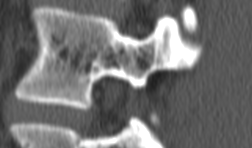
Lumbar spine CT, cropped around L4, sagittal slice.
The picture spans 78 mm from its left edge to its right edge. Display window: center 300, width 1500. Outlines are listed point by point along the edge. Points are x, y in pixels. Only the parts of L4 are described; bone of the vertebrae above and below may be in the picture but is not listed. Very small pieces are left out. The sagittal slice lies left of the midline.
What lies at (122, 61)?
The left pedicle of L4.
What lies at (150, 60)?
The left lamina and pars region of L4.
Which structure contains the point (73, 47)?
The vertebral body of L4.
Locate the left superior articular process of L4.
Outline (162, 15) (176, 18) (185, 38) (201, 45) (202, 54) (191, 69) (179, 70) (174, 60) (154, 46) (151, 32).
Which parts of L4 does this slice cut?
The vertebral body, the left pedicle, the left superior articular process and the left lamina and pars region.